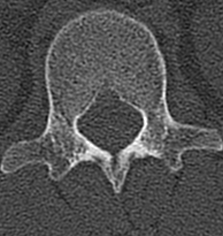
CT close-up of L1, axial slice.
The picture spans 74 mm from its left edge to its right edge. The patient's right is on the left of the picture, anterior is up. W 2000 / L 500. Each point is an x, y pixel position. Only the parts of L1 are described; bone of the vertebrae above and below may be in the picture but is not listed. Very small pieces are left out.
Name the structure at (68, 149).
The right lamina and pars region of L1.
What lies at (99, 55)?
The vertebral body of L1.
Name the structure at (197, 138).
The left transverse process of L1.
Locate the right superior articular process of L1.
(59, 176).
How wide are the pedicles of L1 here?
On this slice the right pedicle is about 11 mm wide and the left pedicle about 10 mm.